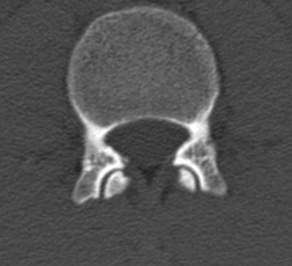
CT close-up of L3, transverse slice.
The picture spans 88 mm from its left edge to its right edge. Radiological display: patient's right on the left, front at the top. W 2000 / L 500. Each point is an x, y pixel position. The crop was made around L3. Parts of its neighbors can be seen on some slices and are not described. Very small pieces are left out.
{"vertebral body of L3": "(145, 62)", "right pedicle of L3": "(98, 135)", "left pedicle of L3": "(200, 129)", "right superior articular process of L3": "(88, 185)", "left superior articular process of L3": "(210, 181)", "right lamina and pars region of L3": "(104, 151)", "left lamina and pars region of L3": "(206, 148)"}
The slice cuts L3 through the vertebral body, both pedicles, both superior articular processes and both laminae with the pars regions.